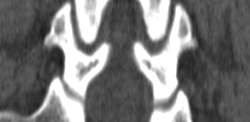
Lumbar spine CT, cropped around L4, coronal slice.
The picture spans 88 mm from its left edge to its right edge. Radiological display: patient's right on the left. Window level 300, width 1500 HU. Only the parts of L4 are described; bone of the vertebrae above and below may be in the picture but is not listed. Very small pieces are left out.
Parts of L4 on this slice: both superior articular processes, both laminae with the pars regions and both inferior articular processes.